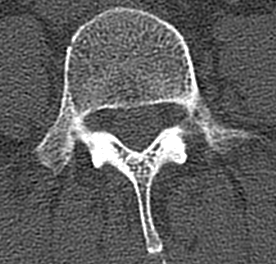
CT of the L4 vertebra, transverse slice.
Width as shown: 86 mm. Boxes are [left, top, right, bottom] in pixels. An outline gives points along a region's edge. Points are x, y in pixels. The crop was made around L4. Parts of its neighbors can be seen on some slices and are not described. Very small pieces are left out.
Findings: Of L4, the slice shows the vertebral body, both pedicles, both transverse processes, both laminae with the pars regions and the spinous process. On this slice the right pedicle is about 9 mm wide.
The vertebral body of L4 is at box [61, 7, 198, 113].
The right pedicle of L4 is at box [46, 104, 90, 140].
Position of the left pedicle of L4: outline 194,88 199,89 203,104 208,109 213,123 199,123 201,118 199,110 191,116 185,108 177,104.
Right transverse process of L4: box [34, 136, 49, 164].
Position of the left transverse process of L4: box [226, 128, 253, 140].
Position of the right lamina and pars region of L4: box [43, 131, 142, 188].
Position of the left lamina and pars region of L4: box [138, 126, 187, 186].
Position of the spinous process of L4: box [135, 186, 164, 257].